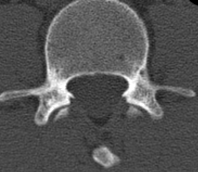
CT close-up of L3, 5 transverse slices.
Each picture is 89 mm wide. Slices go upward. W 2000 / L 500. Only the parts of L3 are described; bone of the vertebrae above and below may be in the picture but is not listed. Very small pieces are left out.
Image 1, axial, parts of L3: both inferior articular processes and the spinous process.
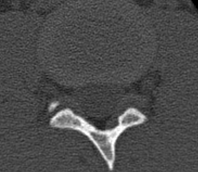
Image 2, axial, parts of L3: both laminae, both inferior articular processes and the spinous process.
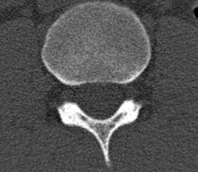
Image 3, axial, parts of L3: the vertebral body, both laminae and the spinous process.
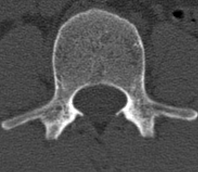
Image 4, axial, parts of L3: the vertebral body, both pedicles, both transverse processes, both superior articular processes and both laminae with the pars regions.
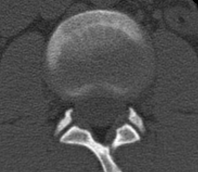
Image 5, axial, parts of L3: the vertebral body and both superior articular processes.
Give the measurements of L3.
On image 4 the right pedicle is about 10 mm wide and the left pedicle about 10 mm. On image 4 the pedicles lie about 24 mm apart. The body is about 43 mm wide and 33 mm deep at mid-height.